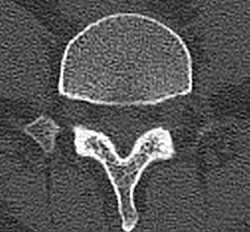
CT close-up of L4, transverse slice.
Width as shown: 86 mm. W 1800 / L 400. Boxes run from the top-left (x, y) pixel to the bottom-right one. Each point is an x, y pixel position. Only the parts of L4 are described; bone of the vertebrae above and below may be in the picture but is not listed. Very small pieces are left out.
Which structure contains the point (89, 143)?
The right lamina and pars region of L4.
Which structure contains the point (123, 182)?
The spinous process of L4.
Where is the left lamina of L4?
Box (124, 124) to (176, 170).